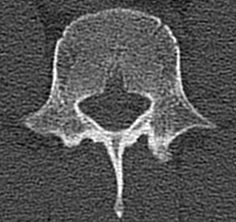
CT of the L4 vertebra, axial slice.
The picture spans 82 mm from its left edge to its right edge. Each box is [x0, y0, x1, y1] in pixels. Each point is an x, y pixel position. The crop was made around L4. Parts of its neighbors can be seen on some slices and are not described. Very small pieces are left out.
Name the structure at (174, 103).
The left pedicle of L4.
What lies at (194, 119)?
The left transverse process of L4.
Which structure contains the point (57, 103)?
The right pedicle of L4.
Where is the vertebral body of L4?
Box [50, 6, 184, 101].
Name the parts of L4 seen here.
The vertebral body, both pedicles, both transverse processes, the left superior articular process, both laminae with the pars regions and the spinous process.
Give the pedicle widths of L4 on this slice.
Widths on this slice: right pedicle about 12 mm, left pedicle about 13 mm.